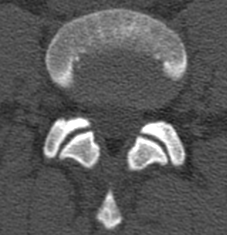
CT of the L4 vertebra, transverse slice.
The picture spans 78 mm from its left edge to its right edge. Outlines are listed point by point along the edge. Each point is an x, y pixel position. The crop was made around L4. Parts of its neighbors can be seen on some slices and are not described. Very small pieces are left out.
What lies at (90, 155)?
The right lamina of L4.
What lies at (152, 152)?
The left inferior articular process of L4.
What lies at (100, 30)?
The vertebral body of L4.
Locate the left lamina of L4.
Outline (136, 143) (140, 155) (148, 166) (143, 171) (130, 171) (127, 164) (127, 152).